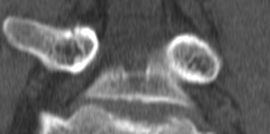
CT close-up of L5, coronal slice.
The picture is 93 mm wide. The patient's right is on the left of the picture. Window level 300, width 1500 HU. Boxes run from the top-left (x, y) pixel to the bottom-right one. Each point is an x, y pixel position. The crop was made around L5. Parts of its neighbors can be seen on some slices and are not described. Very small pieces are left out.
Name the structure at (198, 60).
The left pedicle of L5.
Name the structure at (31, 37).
The right transverse process of L5.
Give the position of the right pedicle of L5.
Box (44, 27) to (99, 75).
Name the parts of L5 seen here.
The vertebral body, both pedicles, the right transverse process and the right superior articular process.